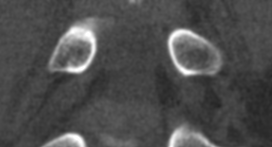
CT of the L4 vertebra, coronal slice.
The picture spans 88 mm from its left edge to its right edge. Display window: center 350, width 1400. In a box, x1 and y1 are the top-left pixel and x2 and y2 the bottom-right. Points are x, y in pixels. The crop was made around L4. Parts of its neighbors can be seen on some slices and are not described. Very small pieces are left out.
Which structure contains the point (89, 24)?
The vertebral body of L4.
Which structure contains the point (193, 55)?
The left pedicle of L4.
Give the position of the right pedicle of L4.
Box x1=45 y1=31 x2=99 y2=75.
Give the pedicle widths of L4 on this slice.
Widths on this slice: right pedicle about 14 mm, left pedicle about 16 mm.